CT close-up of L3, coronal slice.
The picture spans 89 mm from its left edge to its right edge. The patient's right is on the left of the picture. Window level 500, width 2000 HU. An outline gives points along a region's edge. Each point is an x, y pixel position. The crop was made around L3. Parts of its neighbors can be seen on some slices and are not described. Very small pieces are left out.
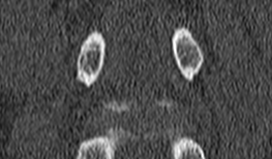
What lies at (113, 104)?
The vertebral body of L3.
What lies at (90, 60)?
The right pedicle of L3.
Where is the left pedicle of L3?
Outline (178, 26) (190, 29) (205, 53) (201, 71) (191, 83) (181, 77) (172, 56) (171, 36).
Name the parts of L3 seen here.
The vertebral body and both pedicles.
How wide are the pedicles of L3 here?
Widths on this slice: right pedicle about 10 mm, left pedicle about 10 mm.